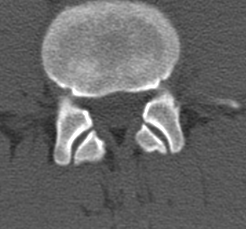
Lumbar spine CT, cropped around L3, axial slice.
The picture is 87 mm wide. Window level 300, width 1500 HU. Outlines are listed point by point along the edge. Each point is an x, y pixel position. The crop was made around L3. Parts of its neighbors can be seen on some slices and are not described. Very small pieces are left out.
Of L3, the slice shows both laminae and both inferior articular processes.
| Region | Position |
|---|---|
| right lamina of L3 | outline 100,139 106,142 104,158 91,163 98,150 |
| left lamina of L3 | outline 139,130 150,150 149,154 138,147 134,140 134,135 |
| right inferior articular process of L3 | outline 93,130 101,139 98,151 92,161 75,165 73,155 76,147 84,136 |
| left inferior articular process of L3 | outline 141,124 148,125 164,141 167,147 166,154 150,152 139,130 |